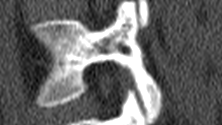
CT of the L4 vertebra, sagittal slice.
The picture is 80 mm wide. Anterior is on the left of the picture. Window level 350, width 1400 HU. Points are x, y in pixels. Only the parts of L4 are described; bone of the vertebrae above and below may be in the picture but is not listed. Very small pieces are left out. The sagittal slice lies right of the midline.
{"vertebral body of L4": "(68, 43)", "right pedicle of L4": "(104, 41)", "right superior articular process of L4": "(126, 23)", "right lamina and pars region of L4": "(128, 52)", "right inferior articular process of L4": "(152, 99)"}
Parts of L4 on this slice: the vertebral body, the right pedicle, the right superior articular process, the right lamina and pars region and the right inferior articular process.